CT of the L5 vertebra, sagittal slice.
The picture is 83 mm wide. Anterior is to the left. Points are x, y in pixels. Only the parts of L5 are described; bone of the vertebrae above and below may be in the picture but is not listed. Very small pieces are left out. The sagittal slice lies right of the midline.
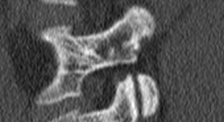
Position of the vertebral body of L5: (65, 83).
Right pedicle of L5: (94, 48).
Right superior articular process of L5: (137, 23).
The right lamina and pars region of L5 is at (121, 51).
Right inferior articular process of L5: (150, 96).
- Of L5, the slice shows the vertebral body, the right pedicle, the right superior articular process, the right lamina and pars region and the right inferior articular process.